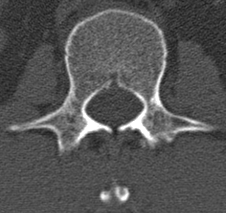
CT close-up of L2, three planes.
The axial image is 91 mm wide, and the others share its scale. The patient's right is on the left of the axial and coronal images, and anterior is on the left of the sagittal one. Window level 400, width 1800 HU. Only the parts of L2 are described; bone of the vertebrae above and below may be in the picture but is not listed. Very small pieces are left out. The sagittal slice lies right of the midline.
Image 1, axial, parts of L2: the vertebral body, both pedicles, both transverse processes, both superior articular processes and both laminae with the pars regions.
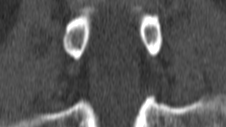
Image 2, coronal, parts of L2: the vertebral body and both pedicles.
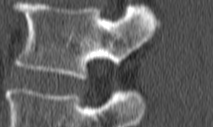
Image 3, sagittal, parts of L2: the vertebral body, the right pedicle, the right superior articular process and the right lamina and pars region.
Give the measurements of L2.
Width of the left pedicle on image 1: about 8 mm.